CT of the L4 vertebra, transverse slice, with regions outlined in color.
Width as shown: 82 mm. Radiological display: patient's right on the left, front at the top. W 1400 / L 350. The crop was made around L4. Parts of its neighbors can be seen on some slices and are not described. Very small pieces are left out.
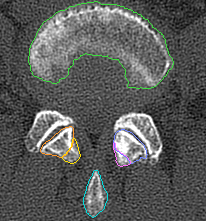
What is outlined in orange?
The right inferior articular process of L4.
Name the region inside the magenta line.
The left lamina of L4.
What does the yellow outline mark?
The right lamina of L4.
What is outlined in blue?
The left inferior articular process of L4.
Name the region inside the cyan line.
The spinous process of L4.
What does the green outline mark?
The vertebral body of L4.